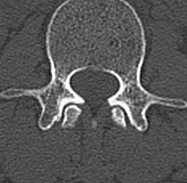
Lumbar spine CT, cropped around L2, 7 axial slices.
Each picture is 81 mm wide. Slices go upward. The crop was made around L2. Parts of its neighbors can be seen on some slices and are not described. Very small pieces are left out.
Image 1, axial, parts of L2: both inferior articular processes.
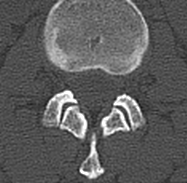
Image 2, axial, parts of L2: both laminae, both inferior articular processes and the spinous process.
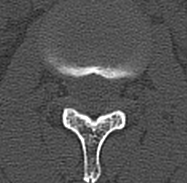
Image 3, axial, parts of L2: the vertebral body, both laminae and the spinous process.
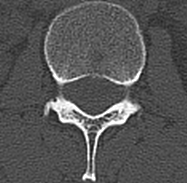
Image 4, axial, parts of L2: the vertebral body, both laminae and the spinous process.
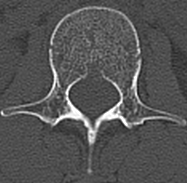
Image 5, axial, parts of L2: the vertebral body, both pedicles, both transverse processes, both laminae with the pars regions and the spinous process.
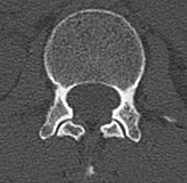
Image 6, axial, parts of L2: the vertebral body, both pedicles, both superior articular processes and the left lamina and pars region.
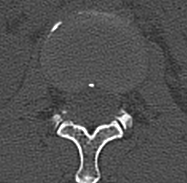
Image 7, axial, parts of L2: the vertebral body and both superior articular processes.
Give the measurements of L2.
On image 5 the right pedicle is about 9 mm wide and the left pedicle about 9 mm. The interpedicular distance on image 5 is about 21 mm. The bony canal measures about 16 mm from front to back in the midline. The body is about 41 mm wide and 32 mm deep at mid-height.